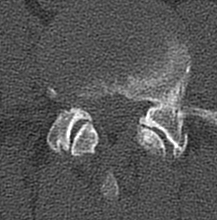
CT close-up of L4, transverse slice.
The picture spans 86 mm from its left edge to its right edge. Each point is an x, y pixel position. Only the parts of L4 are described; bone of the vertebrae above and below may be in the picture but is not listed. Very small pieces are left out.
The slice cuts L4 through the right lamina, both inferior articular processes and the spinous process.
Position of the right lamina of L4: (92, 140).
The right inferior articular process of L4 is at (79, 139).
Left inferior articular process of L4: (150, 140).
Position of the spinous process of L4: (110, 188).